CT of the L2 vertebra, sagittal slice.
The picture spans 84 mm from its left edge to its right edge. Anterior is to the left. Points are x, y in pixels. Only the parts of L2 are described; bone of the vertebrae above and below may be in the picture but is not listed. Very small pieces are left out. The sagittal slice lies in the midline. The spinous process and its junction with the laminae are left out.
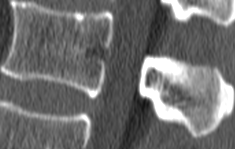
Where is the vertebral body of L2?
(67, 47).
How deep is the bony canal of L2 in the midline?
Midline anteroposterior diameter of the bony canal: about 13 mm.